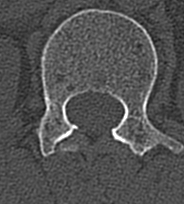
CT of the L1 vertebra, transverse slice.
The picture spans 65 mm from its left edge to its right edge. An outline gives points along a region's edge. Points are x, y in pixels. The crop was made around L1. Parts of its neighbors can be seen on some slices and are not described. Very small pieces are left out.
Of L1, the slice shows the vertebral body, both pedicles, the left transverse process, both superior articular processes and both laminae with the pars regions. Width of the right pedicle on this slice: about 8 mm.
{"vertebral body of L1": "outline 89,7 122,11 147,29 160,72 146,112 124,109 105,94 88,93 68,104 42,98 43,43 64,19", "right pedicle of L1": "outline 46,97 59,102 67,102 66,114 43,116 45,110 44,98", "left pedicle of L1": "outline 124,108 145,110 149,122 135,118 123,118", "left transverse process of L1": "outline 150,124 181,142 183,145 183,151 174,153 162,145 154,146 149,139", "right superior articular process of L1": "outline 58,118 67,121 71,135 57,144 54,155 44,158 40,153 40,144", "left superior articular process of L1": "outline 122,118 133,120 151,141 151,149 145,155 133,154 126,145 116,140 115,127", "right lamina and pars region of L1": "outline 66,114 69,120 73,124 76,124 78,129 71,134 67,122 62,118 59,118 40,144 37,129 41,118 43,116 48,117", "left lamina and pars region of L1": "outline 127,118 136,118 149,122 149,138 150,141 132,120"}